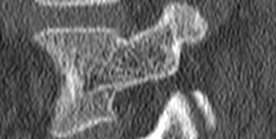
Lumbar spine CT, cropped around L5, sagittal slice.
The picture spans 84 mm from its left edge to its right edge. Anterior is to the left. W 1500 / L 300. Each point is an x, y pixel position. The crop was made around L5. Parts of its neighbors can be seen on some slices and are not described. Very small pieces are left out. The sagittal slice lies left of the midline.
Parts of L5 on this slice: the vertebral body, the left pedicle, the left superior articular process, the left lamina and pars region and the left inferior articular process.
The vertebral body of L5 is at (86, 56).
Left pedicle of L5: (130, 70).
The left superior articular process of L5 is at (182, 22).
The left lamina and pars region of L5 is at (163, 59).
The left inferior articular process of L5 is at (204, 105).